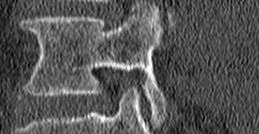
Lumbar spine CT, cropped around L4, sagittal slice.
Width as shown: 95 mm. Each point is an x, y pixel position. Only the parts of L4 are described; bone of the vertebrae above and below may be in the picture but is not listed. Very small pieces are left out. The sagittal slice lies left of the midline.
Parts of L4 on this slice: the vertebral body, the left pedicle, the left superior articular process, the left lamina and pars region and the left inferior articular process.
{"vertebral body of L4": "(70, 51)", "left pedicle of L4": "(118, 36)", "left superior articular process of L4": "(146, 18)", "left lamina and pars region of L4": "(140, 57)", "left inferior articular process of L4": "(158, 108)"}